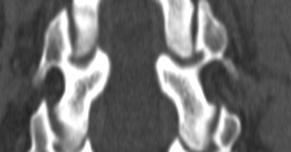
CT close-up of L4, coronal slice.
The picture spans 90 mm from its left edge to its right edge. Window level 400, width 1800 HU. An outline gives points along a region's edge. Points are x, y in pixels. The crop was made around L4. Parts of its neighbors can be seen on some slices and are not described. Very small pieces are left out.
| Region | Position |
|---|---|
| right superior articular process of L4 | outline 61,8 66,8 69,12 75,54 69,57 51,57 42,50 43,34 50,19 |
| left superior articular process of L4 | outline 198,0 208,0 216,17 228,29 227,46 219,53 199,54 195,50 |
| right lamina and pars region of L4 | outline 98,48 107,51 112,62 112,73 105,91 93,104 90,118 81,105 75,102 58,102 64,83 61,73 55,67 48,73 44,82 40,84 32,82 42,50 52,57 68,57 73,54 75,60 85,63 |
| left lamina and pars region of L4 | outline 226,47 225,55 237,67 238,79 231,77 218,60 212,60 201,72 202,85 209,102 203,99 187,102 177,114 172,102 158,87 154,73 158,55 167,53 175,61 186,65 195,62 201,53 215,54 |
| right inferior articular process of L4 | outline 57,102 76,102 88,113 88,138 75,151 63,148 53,110 |
| left inferior articular process of L4 | outline 195,99 204,99 217,108 212,141 201,151 188,150 178,135 177,114 182,105 |
The slice cuts L4 through both superior articular processes, both laminae with the pars regions and both inferior articular processes.